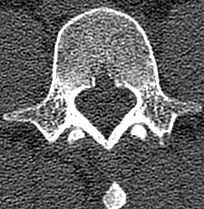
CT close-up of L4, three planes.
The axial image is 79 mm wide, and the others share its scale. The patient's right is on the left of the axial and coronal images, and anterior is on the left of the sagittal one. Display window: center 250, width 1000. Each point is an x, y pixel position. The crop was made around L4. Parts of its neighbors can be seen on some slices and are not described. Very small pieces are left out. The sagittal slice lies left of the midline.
Image 1, axial, parts of L4: vertebral body of L4 at (100, 41); right pedicle of L4 at (60, 97); left pedicle of L4 at (147, 94); right transverse process of L4 at (26, 115); left transverse process of L4 at (179, 107); right superior articular process of L4 at (75, 120); left superior articular process of L4 at (136, 117); right lamina and pars region of L4 at (46, 122); left lamina and pars region of L4 at (162, 113).
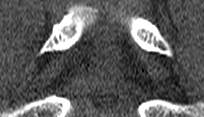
Image 2, coronal, parts of L4: vertebral body of L4 at (78, 12); right pedicle of L4 at (68, 31); left pedicle of L4 at (147, 36).
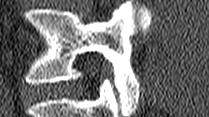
Image 3, sagittal, parts of L4: vertebral body of L4 at (57, 28); left pedicle of L4 at (92, 37); left superior articular process of L4 at (123, 23); left lamina and pars region of L4 at (118, 53); left inferior articular process of L4 at (129, 91).
Summary: Widths on image 1: right pedicle about 11 mm, left pedicle about 11 mm. The interpedicular distance on image 1 is about 22 mm.